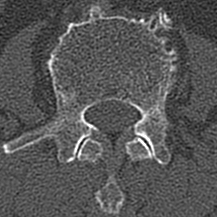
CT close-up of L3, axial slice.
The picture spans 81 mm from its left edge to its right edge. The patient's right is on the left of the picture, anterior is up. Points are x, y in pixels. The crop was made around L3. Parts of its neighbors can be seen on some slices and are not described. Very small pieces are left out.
Vertebral body of L3: (103, 57).
The right pedicle of L3 is at (73, 113).
The left pedicle of L3 is at (158, 113).
Position of the right transverse process of L3: (27, 140).
The right superior articular process of L3 is at (67, 152).
Position of the left superior articular process of L3: (150, 131).
Position of the right lamina and pars region of L3: (61, 126).
The left lamina and pars region of L3 is at (164, 126).
Parts of L3 on this slice: the vertebral body, both pedicles, the right transverse process, both superior articular processes and both laminae with the pars regions. Width of the left pedicle on this slice: about 10 mm.